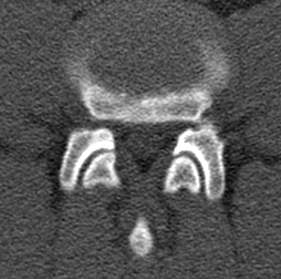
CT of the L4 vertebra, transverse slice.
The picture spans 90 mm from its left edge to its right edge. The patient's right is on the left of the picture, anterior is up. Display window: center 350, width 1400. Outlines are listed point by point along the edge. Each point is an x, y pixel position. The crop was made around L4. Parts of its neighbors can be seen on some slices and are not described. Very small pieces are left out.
Of L4, the slice shows both laminae, both inferior articular processes and the spinous process.
Right lamina of L4: outline 116,157 115,167 121,179 121,186 109,190 98,184.
Left lamina of L4: outline 170,165 182,176 186,188 176,194 164,194 163,180.
Right inferior articular process of L4: outline 105,152 115,153 111,167 95,188 84,188 82,186 84,170 95,156.
The left inferior articular process of L4 is at outline 176,156 188,156 197,165 202,183 197,194 186,188 182,177 171,165.
Position of the spinous process of L4: outline 141,215 154,237 154,248 146,257 138,257 128,246 128,234.